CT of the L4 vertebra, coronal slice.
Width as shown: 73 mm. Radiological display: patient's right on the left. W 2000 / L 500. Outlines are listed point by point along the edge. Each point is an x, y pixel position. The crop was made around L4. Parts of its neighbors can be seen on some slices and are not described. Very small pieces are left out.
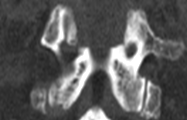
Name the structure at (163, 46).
The left transverse process of L4.
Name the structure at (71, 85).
The right lamina and pars region of L4.
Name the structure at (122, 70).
The left lamina and pars region of L4.
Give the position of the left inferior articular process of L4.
Outline 138,75 146,78 143,107 139,112 126,112 127,105 135,94 133,84.